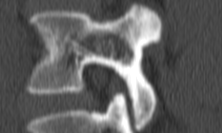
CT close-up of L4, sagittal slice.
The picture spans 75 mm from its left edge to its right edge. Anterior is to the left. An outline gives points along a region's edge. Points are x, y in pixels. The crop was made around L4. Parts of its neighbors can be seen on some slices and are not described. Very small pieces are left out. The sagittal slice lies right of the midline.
Findings: Parts of L4 on this slice: the vertebral body, the right pedicle, the right superior articular process, the right lamina and pars region and the right inferior articular process.
The vertebral body of L4 is at outline 30,11 85,11 91,15 84,31 89,69 84,74 89,86 84,93 28,96 23,92 33,64 45,53 36,32 25,21.
Right pedicle of L4: outline 91,14 98,20 115,18 114,67 88,68 85,64 84,30.
Position of the right superior articular process of L4: outline 132,2 152,5 160,16 162,14 162,40 158,45 153,44 146,49 123,49 122,25 118,17.
Position of the right lamina and pars region of L4: outline 115,19 122,24 121,43 123,48 144,49 145,58 142,59 142,65 146,67 144,73 155,87 158,108 153,96 150,96 145,90 126,91 121,80 107,69 115,64.
Position of the right inferior articular process of L4: outline 128,90 146,90 151,96 154,96 154,101 157,102 153,120 140,132 134,131 135,125 127,95.